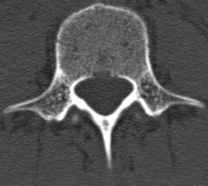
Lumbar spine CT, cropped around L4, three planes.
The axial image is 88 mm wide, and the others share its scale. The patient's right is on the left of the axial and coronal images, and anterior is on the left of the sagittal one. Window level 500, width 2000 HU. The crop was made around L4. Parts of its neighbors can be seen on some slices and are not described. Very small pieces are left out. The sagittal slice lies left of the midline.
Image 1, axial, parts of L4: the vertebral body, both pedicles, both transverse processes, both laminae with the pars regions and the spinous process.
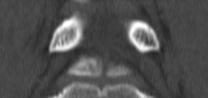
Image 2, coronal, parts of L4: the vertebral body and both pedicles.
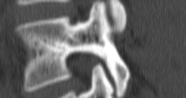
Image 3, sagittal, parts of L4: the vertebral body, the left pedicle, the left superior articular process, the left lamina and pars region and the left inferior articular process.
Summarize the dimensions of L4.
Widths on image 1: right pedicle about 11 mm, left pedicle about 11 mm. On image 1 the pedicles lie about 23 mm apart. The bony canal measures about 16 mm from front to back in the midline.